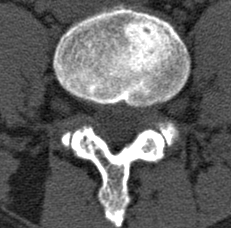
CT of the L4 vertebra, transverse slice.
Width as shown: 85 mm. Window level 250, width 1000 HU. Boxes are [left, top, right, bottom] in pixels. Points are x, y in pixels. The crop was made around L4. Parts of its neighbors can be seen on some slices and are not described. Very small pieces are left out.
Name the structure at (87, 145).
The right lamina of L4.
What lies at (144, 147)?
The left lamina of L4.
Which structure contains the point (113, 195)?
The spinous process of L4.
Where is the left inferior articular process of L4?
Box [156, 134, 166, 149].
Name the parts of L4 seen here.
The vertebral body, both laminae, the left inferior articular process and the spinous process.